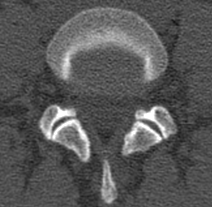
CT close-up of L4, axial slice.
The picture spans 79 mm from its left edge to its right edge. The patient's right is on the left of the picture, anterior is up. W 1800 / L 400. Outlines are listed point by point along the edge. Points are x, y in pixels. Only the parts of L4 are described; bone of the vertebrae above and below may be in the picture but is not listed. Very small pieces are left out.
- Parts of L4 on this slice: the vertebral body, both laminae, both inferior articular processes and the spinous process.
The vertebral body of L4 is at outline 94,6 131,10 153,25 168,53 168,67 156,80 141,82 137,60 122,53 82,56 73,81 52,72 45,56 52,36 74,14.
Position of the right lamina of L4: outline 78,121 91,141 91,161 89,163 82,163 66,148 77,129.
The left lamina of L4 is at outline 133,125 138,138 147,150 144,153 135,153 126,157 121,150 125,133 129,131.
The right inferior articular process of L4 is at outline 71,117 78,119 78,125 69,145 65,147 54,144 51,138 56,126.
The left inferior articular process of L4 is at outline 137,119 151,125 161,134 164,141 146,150 132,128.
Spinous process of L4: outline 104,163 111,166 112,175 117,186 117,199 111,205 106,205 100,197.